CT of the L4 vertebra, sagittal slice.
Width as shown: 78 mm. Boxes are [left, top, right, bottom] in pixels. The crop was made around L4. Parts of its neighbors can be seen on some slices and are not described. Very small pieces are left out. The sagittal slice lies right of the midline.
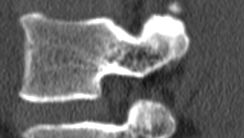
Findings: Of L4, the slice shows the vertebral body, the right pedicle, the right superior articular process and the right lamina and pars region.
The vertebral body of L4 is at box [19, 12, 115, 102].
Right pedicle of L4: box [105, 24, 135, 77].
Position of the right superior articular process of L4: box [140, 14, 191, 60].
The right lamina and pars region of L4 is at box [132, 31, 173, 78].